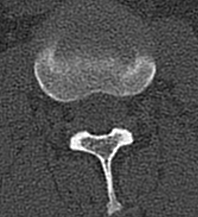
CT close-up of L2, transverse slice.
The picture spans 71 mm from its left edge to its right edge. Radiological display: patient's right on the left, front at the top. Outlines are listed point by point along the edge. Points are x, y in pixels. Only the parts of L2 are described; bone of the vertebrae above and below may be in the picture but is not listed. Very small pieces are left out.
- The slice cuts L2 through the vertebral body, both laminae and the spinous process.
Vertebral body of L2: outline 53,30 63,30 69,43 120,58 134,44 145,45 157,63 155,79 137,96 53,101 33,76 34,51.
The right lamina of L2 is at outline 84,130 94,134 103,134 106,155 94,156 69,149 71,136.
The left lamina of L2 is at outline 114,127 129,129 133,134 134,142 130,146 123,147 115,155 108,155 103,134 108,133.
The spinous process of L2 is at outline 106,154 115,155 112,164 114,188 117,198 122,203 122,210 113,215 107,214 107,190 101,166 96,157.